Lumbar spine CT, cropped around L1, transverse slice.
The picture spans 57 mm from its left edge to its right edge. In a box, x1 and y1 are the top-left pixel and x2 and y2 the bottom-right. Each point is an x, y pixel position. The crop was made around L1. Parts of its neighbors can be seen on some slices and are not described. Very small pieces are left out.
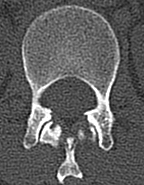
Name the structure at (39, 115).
The right superior articular process of L1.
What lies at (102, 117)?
The left superior articular process of L1.
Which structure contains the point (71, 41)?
The vertebral body of L1.
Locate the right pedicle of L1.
Box x1=31 y1=87 x2=43 y2=103.